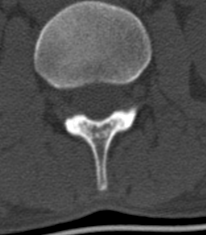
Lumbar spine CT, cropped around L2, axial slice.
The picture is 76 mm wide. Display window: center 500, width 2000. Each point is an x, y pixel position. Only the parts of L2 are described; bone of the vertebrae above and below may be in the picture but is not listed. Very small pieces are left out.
Vertebral body of L2: (89, 42).
Position of the right lamina of L2: (79, 125).
Left lamina of L2: (118, 121).
The spinous process of L2 is at (100, 153).
- Of L2, the slice shows the vertebral body, both laminae and the spinous process.